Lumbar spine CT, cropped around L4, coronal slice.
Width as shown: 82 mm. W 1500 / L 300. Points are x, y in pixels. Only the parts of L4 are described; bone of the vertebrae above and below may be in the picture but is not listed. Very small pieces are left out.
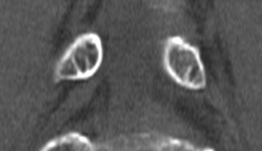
- Of L4, the slice shows both pedicles.
- Widths on this slice: right pedicle about 13 mm, left pedicle about 13 mm.
- On this slice the pedicles lie about 20 mm apart.
Right pedicle of L4: (81, 59).
Position of the left pedicle of L4: (184, 63).